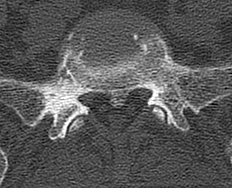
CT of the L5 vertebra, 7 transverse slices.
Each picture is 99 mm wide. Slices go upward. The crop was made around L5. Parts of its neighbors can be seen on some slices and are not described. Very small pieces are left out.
Image 1, axial, parts of L5: both inferior articular processes.
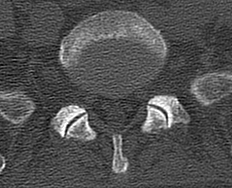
Image 2, axial, parts of L5: the vertebral body, both laminae, both inferior articular processes and the spinous process.
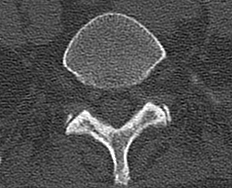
Image 3, axial, parts of L5: the vertebral body, both laminae, the left inferior articular process and the spinous process.
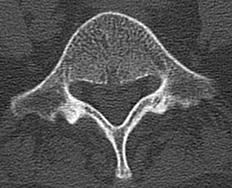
Image 4, axial, parts of L5: the vertebral body, both pedicles, both transverse processes, both laminae with the pars regions and the spinous process.
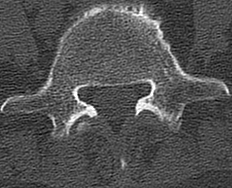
Image 5, axial, parts of L5: the vertebral body, both pedicles, both transverse processes, the right superior articular process and both laminae with the pars regions.
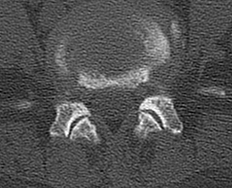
Image 6, axial, parts of L5: the vertebral body, both transverse processes and both superior articular processes.
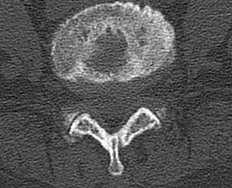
Image 7, axial, parts of L5: both superior articular processes.
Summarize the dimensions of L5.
Summary: The bony canal measures about 17 mm from front to back in the midline.